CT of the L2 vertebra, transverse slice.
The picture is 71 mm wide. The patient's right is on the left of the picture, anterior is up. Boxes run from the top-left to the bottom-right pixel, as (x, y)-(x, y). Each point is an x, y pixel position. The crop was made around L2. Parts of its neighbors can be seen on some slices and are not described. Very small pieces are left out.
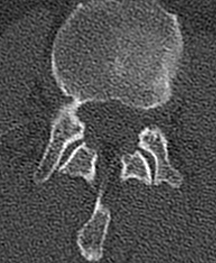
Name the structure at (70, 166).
The right inferior articular process of L2.
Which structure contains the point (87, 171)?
The right lamina of L2.
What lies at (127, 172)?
The left lamina of L2.
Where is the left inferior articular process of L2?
Box (132, 150)-(153, 186).